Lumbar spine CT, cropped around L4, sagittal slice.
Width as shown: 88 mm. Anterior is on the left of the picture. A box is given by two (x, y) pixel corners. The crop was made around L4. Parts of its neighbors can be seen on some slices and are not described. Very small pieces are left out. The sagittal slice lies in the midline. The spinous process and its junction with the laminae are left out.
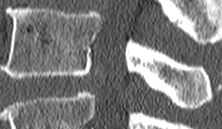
- Parts of L4 on this slice: the vertebral body.
- Body height: about 28 mm anterior, 26 mm central, 26 mm posterior.
- The bony canal measures about 13 mm from front to back in the midline.
The vertebral body of L4 is at box (0, 7)-(102, 80).